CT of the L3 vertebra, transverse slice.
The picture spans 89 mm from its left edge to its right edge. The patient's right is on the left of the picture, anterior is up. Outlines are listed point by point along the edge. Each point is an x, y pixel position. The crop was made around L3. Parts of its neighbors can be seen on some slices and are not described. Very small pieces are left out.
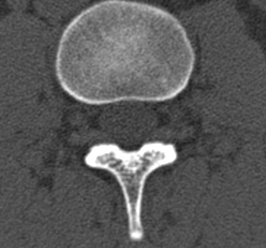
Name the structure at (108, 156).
The right lamina of L3.
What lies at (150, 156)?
The left lamina of L3.
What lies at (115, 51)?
The vertebral body of L3.
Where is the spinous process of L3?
Outline (117, 176) (148, 176) (142, 203) (144, 238) (140, 242) (129, 239) (126, 208).